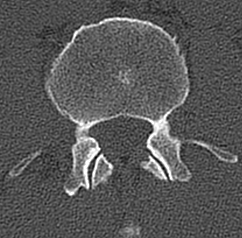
CT close-up of L3, axial slice.
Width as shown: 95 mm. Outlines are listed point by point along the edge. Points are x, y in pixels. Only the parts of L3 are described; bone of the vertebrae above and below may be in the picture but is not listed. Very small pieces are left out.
The slice cuts L3 through the vertebral body, both pedicles, both transverse processes, both superior articular processes and the left lamina and pars region.
{"vertebral body of L3": "outline 111,15 149,19 179,36 191,93 169,120 120,119 77,129 47,99 43,78 56,52 82,23", "right pedicle of L3": "outline 82,127 91,128 86,135 78,136 75,130", "left pedicle of L3": "outline 158,119 170,120 170,133 153,131 149,122", "right transverse process of L3": "outline 33,151 40,151 41,154 27,166 20,176 9,178 9,170 21,158", "left transverse process of L3": "outline 193,140 224,148 237,155 239,161 237,163 220,161 206,149 191,142", "right superior articular process of L3": "outline 87,136 97,139 101,148 90,166 90,189 82,188 74,196 69,196 64,192 63,184 72,167 71,150 79,140", "left superior articular process of L3": "outline 149,134 160,136 174,147 192,173 189,182 169,180 163,164 147,149 146,141", "left lamina and pars region of L3": "outline 152,131 170,133 178,137 182,141 181,157 177,155 174,148 166,140 162,139 157,135 150,134"}